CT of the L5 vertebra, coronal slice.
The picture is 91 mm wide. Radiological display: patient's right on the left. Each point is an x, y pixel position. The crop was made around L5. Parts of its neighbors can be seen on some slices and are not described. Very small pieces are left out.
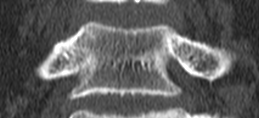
Parts of L5 on this slice: the vertebral body, both pedicles and both transverse processes.
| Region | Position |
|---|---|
| vertebral body of L5 | (114, 60) |
| right pedicle of L5 | (66, 54) |
| left pedicle of L5 | (188, 53) |
| right transverse process of L5 | (46, 65) |
| left transverse process of L5 | (217, 62) |